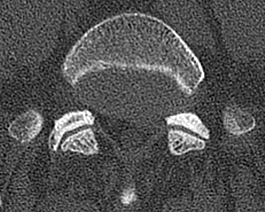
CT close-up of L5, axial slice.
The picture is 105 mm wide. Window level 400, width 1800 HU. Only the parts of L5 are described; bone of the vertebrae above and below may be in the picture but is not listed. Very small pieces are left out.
- Of L5, the slice shows the vertebral body and both inferior articular processes.